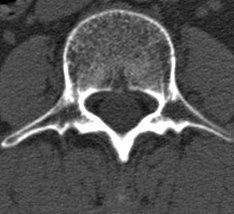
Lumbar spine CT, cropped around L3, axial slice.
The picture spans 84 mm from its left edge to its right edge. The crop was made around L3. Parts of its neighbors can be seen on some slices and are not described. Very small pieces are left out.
Of L3, the slice shows the vertebral body, both pedicles, both transverse processes, both laminae with the pars regions and the spinous process. On this slice the right pedicle is about 9 mm wide and the left pedicle about 9 mm. On this slice the pedicles lie about 25 mm apart.